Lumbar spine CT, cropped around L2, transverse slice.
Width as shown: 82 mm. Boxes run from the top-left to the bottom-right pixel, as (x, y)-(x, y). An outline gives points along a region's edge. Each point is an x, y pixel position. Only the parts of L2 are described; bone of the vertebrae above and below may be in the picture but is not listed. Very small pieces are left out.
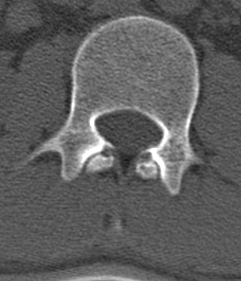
Of L2, the slice shows the vertebral body, both pedicles, the right transverse process, both superior articular processes and both laminae with the pars regions. On this slice the right pedicle is about 10 mm wide and the left pedicle about 9 mm.
Position of the vertebral body of L2: box (70, 14)-(200, 127).
Position of the right pedicle of L2: box (60, 109)-(98, 129).
The left pedicle of L2 is at box (159, 122)-(190, 142).
Right transverse process of L2: outline (58, 131) (59, 141) (52, 151) (41, 154) (23, 164) (44, 141).
The right superior articular process of L2 is at box (60, 138)-(103, 181).
Position of the left superior articular process of L2: box (149, 145)-(183, 196).
Right lamina and pars region of L2: outline (69, 128) (97, 129) (114, 148) (106, 148) (102, 151) (101, 140) (85, 138) (76, 142) (63, 160) (52, 150) (59, 140) (60, 129).
The left lamina and pars region of L2 is at outline (161, 138) (167, 141) (183, 141) (191, 144) (194, 161) (183, 174) (183, 168) (178, 158) (168, 148) (157, 145).